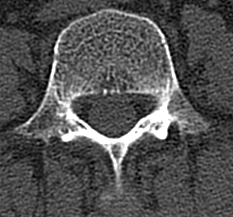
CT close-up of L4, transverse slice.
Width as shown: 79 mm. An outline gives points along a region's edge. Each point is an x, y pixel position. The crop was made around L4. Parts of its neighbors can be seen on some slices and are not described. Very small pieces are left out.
Position of the vertebral body of L4: outline 106,7 138,13 160,26 181,88 153,99 149,95 85,95 77,99 46,89 53,45 61,29 78,16.
The right pedicle of L4 is at outline 46,89 76,98 72,107 78,116 34,115.
Position of the left pedicle of L4: outline 178,88 183,89 194,113 152,113 157,107 154,104 155,97.
Right transverse process of L4: outline 34,115 38,115 35,137 9,133.
Right lamina and pars region of L4: outline 79,115 104,133 116,136 117,157 109,157 98,145 86,138 63,143 56,136 49,144 34,138 37,116.
Position of the left lamina and pars region of L4: outline 195,112 206,126 211,127 209,133 199,140 192,143 180,140 178,127 174,124 171,126 170,136 167,140 159,140 145,134 129,148 125,157 117,157 116,136 125,133 138,118 151,113.
Position of the spinous process of L4: outline 123,156 125,157 124,168 121,171 123,187 122,190 115,190 116,176 109,157.
Of L4, the slice shows the vertebral body, both pedicles, the right transverse process, both laminae with the pars regions and the spinous process. Widths on this slice: right pedicle about 11 mm, left pedicle about 11 mm.